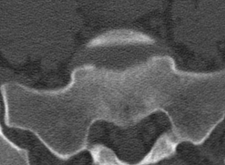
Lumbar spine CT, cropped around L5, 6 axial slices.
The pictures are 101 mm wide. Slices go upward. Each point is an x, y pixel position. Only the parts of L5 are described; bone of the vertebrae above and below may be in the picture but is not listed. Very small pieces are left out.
Image 1, axial, parts of L5: vertebral body of L5 at (120, 37).
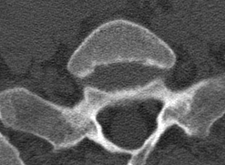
Image 2, axial, parts of L5: vertebral body of L5 at (118, 41).
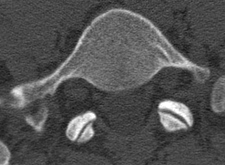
Image 3, axial, parts of L5: vertebral body of L5 at (121, 49); right pedicle of L5 at (58, 75); left pedicle of L5 at (184, 63); right transverse process of L5 at (22, 95); left transverse process of L5 at (203, 72); left lamina and pars region of L5 at (164, 126); right inferior articular process of L5 at (88, 132); left inferior articular process of L5 at (170, 120).
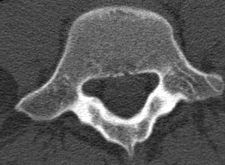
Image 4, axial, parts of L5: vertebral body of L5 at (112, 41); right pedicle of L5 at (61, 78); left pedicle of L5 at (182, 73); right transverse process of L5 at (31, 102); left transverse process of L5 at (204, 84); right lamina and pars region of L5 at (89, 111); left lamina and pars region of L5 at (162, 100); spinous process of L5 at (130, 151).
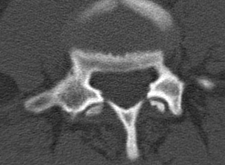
Image 5, axial, parts of L5: vertebral body of L5 at (92, 59); right pedicle of L5 at (75, 76); left pedicle of L5 at (162, 70); right transverse process of L5 at (40, 102); left transverse process of L5 at (202, 82); right superior articular process of L5 at (77, 98); left superior articular process of L5 at (167, 88); right lamina and pars region of L5 at (122, 113); left lamina and pars region of L5 at (133, 111); spinous process of L5 at (132, 149).
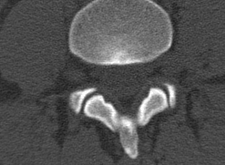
Image 6, axial, parts of L5: right superior articular process of L5 at (75, 100); left superior articular process of L5 at (172, 95).
Summary: The bony canal measures about 16 mm from front to back in the midline. The vertebral body measures about 57 mm across at its waist and 33 mm from front to back.